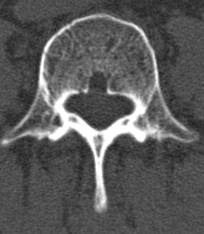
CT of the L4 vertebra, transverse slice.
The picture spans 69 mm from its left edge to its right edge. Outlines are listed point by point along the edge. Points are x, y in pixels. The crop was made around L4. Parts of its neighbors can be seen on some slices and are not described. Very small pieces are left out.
- Of L4, the slice shows the vertebral body, both pedicles, both transverse processes, both laminae with the pars regions and the spinous process.
- On this slice the pedicles lie about 22 mm apart.
Position of the vertebral body of L4: outline (96, 13) (126, 19) (144, 29) (156, 51) (160, 87) (125, 98) (98, 93) (71, 96) (38, 84) (40, 56) (49, 37) (73, 19).
The right pedicle of L4 is at outline (39, 83) (71, 95) (65, 106) (72, 114) (35, 116) (32, 118) (29, 109) (35, 99).
Left pedicle of L4: outline (157, 86) (161, 88) (168, 109) (164, 117) (129, 116) (134, 106) (128, 98).
Right transverse process of L4: outline (29, 111) (33, 124) (31, 135) (4, 147) (0, 145) (5, 132) (15, 126).
Left transverse process of L4: outline (167, 110) (183, 124) (195, 131) (199, 139) (196, 142) (183, 144) (166, 137) (163, 117).
Right lamina and pars region of L4: outline (73, 113) (100, 129) (100, 171) (94, 170) (93, 157) (89, 147) (76, 133) (72, 133) (56, 143) (45, 139) (37, 141) (31, 136) (34, 116).
Position of the left lamina and pars region of L4: outline (126, 115) (163, 118) (166, 138) (161, 142) (151, 138) (138, 144) (127, 135) (119, 137) (108, 149) (100, 171) (100, 129).
The spinous process of L4 is at outline (95, 171) (103, 171) (105, 178) (107, 209) (103, 214) (96, 213) (93, 208).